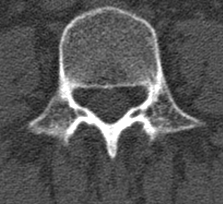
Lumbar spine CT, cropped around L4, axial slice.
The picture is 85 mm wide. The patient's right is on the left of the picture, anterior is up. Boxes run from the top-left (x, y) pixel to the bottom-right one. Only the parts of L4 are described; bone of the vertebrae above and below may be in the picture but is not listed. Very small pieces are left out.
Parts of L4 on this slice: the vertebral body, both pedicles, both transverse processes, the right superior articular process, both laminae with the pars regions and the spinous process. On this slice the right pedicle is about 6 mm wide and the left pedicle about 8 mm. On this slice the pedicles lie about 28 mm apart.
{"vertebral body of L4": "box (58, 5) to (166, 91)", "right pedicle of L4": "box (46, 82) to (82, 111)", "left pedicle of L4": "box (137, 81) to (178, 111)", "right transverse process of L4": "box (28, 110) to (47, 134)", "left transverse process of L4": "box (170, 107) to (203, 131)", "right superior articular process of L4": "box (58, 134) to (71, 145)", "right lamina and pars region of L4": "box (41, 107) to (114, 139)", "left lamina and pars region of L4": "box (112, 107) to (178, 139)", "spinous process of L4": "box (104, 138) to (119, 159)"}